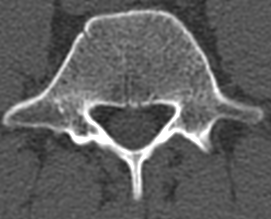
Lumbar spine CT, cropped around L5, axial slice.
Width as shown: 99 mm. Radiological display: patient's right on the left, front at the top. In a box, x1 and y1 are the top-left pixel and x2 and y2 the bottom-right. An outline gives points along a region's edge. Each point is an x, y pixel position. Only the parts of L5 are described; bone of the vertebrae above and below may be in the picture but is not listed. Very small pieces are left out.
- The slice cuts L5 through the vertebral body, both pedicles, both transverse processes, both laminae with the pars regions and the spinous process.
The vertebral body of L5 is at box x1=47 y1=7 x2=216 y2=108.
The right pedicle of L5 is at box x1=39 y1=86 x2=93 y2=118.
The left pedicle of L5 is at box x1=172 y1=79 x2=222 y2=118.
Right transverse process of L5: box x1=0 y1=92 x2=48 y2=128.
Position of the left transverse process of L5: box x1=217 y1=95 x2=267 y2=126.
Position of the right lamina and pars region of L5: outline 93,117 121,145 130,149 136,147 136,170 121,166 113,151 101,149 93,143 75,146 66,135 58,137 46,129 38,128 44,124 47,118.
Position of the left lamina and pars region of L5: outline 171,117 218,117 220,121 211,130 212,152 204,153 180,135 176,134 155,151 152,159 143,170 137,171 136,147 139,148 147,143.
Spinous process of L5: box x1=129 y1=170 x2=144 y2=201.